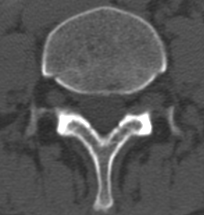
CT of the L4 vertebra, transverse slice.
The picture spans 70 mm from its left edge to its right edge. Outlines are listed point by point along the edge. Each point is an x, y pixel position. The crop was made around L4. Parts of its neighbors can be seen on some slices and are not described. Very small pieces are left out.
Of L4, the slice shows the vertebral body, both laminae and the spinous process.
{"vertebral body of L4": "outline 101,2 144,14 162,34 170,69 146,92 80,97 40,77 49,29", "right lamina of L4": "outline 60,109 80,113 103,134 103,157 92,159 76,139 55,132 55,112", "left lamina of L4": "outline 143,110 151,112 153,133 148,137 134,137 116,157 103,157 103,134 113,128 126,113 139,113", "spinous process of L4": "outline 108,156 115,157 112,172 113,206 108,211 101,211 94,207 97,179 92,159"}